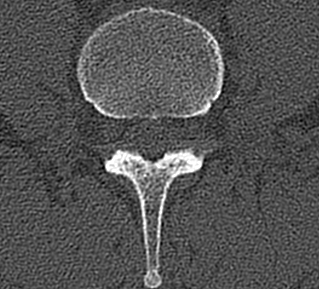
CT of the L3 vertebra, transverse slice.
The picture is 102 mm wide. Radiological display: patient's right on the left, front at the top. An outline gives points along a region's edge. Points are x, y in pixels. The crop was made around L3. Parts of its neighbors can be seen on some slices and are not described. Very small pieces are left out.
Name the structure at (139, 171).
The right lamina of L3.
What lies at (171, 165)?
The left lamina of L3.
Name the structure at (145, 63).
The vertebral body of L3.
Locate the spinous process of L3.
Outline 165,198 161,253 163,284 158,288 149,288 143,285 144,252 138,203.
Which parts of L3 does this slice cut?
The vertebral body, both laminae and the spinous process.